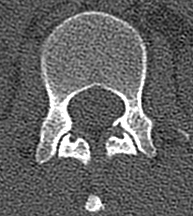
CT of the L2 vertebra, axial slice.
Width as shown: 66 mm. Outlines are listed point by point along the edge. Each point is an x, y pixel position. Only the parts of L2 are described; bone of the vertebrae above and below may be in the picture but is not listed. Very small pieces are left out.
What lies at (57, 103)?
The right pedicle of L2.
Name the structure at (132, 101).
The left pedicle of L2.
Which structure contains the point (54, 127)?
The right superior articular process of L2.
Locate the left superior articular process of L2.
Outline (125, 110) (140, 112) (150, 122) (151, 137) (157, 148) (154, 157) (149, 158) (140, 153) (133, 137) (116, 123).
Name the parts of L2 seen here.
The vertebral body, both pedicles and both superior articular processes.
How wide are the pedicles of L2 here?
On this slice the right pedicle is about 6 mm wide and the left pedicle about 6 mm.